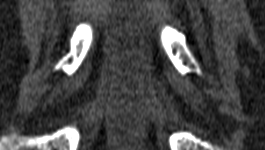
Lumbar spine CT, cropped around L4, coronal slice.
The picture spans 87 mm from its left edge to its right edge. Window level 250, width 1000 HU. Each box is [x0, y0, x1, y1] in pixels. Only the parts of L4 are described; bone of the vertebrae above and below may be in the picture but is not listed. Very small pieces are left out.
Findings: The slice cuts L4 through both pedicles. Widths on this slice: right pedicle about 8 mm, left pedicle about 9 mm.
Position of the right pedicle of L4: box [53, 25, 94, 75].
Position of the left pedicle of L4: box [159, 26, 202, 75].